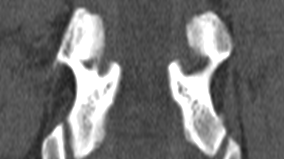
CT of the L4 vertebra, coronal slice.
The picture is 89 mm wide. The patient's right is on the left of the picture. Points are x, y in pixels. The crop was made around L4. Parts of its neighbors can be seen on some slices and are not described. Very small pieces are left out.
- The slice cuts L4 through both superior articular processes, both laminae with the pars regions and both inferior articular processes.
Position of the right superior articular process of L4: (83, 34).
Left superior articular process of L4: (208, 33).
The right lamina and pars region of L4 is at (95, 92).
Left lamina and pars region of L4: (191, 92).
The right inferior articular process of L4 is at (83, 135).
Position of the left inferior articular process of L4: (208, 138).